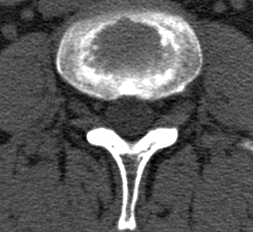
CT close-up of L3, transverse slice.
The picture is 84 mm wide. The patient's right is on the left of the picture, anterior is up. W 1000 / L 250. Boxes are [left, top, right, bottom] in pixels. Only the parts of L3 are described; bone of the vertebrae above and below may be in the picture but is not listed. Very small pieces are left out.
- Of L3, the slice shows the vertebral body, both laminae and the spinous process.
Vertebral body of L3: box [55, 10, 203, 102].
The right lamina of L3 is at box [85, 127, 130, 166].
Left lamina of L3: box [130, 127, 179, 167].
The spinous process of L3 is at box [117, 166, 144, 231].